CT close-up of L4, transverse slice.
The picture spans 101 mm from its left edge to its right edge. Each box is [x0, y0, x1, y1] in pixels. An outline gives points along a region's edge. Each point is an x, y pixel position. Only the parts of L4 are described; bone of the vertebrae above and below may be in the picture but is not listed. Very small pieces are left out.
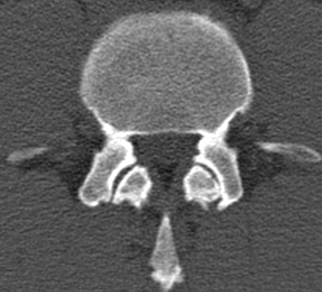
Parts of L4 on this slice: the vertebral body, both pedicles, both transverse processes, both superior articular processes and both laminae with the pars regions.
The vertebral body of L4 is at box [76, 7, 254, 137].
Position of the right pedicle of L4: box [101, 129, 131, 147].
The left pedicle of L4 is at box [198, 123, 231, 147].
Right transverse process of L4: box [7, 143, 56, 166].
The left transverse process of L4 is at box [240, 140, 321, 165].
Right superior articular process of L4: box [76, 142, 137, 207].
Position of the left superior articular process of L4: box [191, 140, 246, 212].
The right lamina and pars region of L4 is at outline 103,145 105,146 112,146 113,148 115,149 111,149 108,151 107,150 104,151 102,155 96,159 96,161 93,164 93,167 90,167 93,158 93,153 95,151 97,152.
The left lamina and pars region of L4 is at box [222, 146, 243, 162].